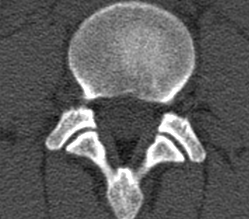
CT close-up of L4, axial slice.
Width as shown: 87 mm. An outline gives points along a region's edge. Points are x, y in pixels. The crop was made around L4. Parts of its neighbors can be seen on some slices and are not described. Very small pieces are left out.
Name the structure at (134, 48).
The vertebral body of L4.
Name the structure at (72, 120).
The right superior articular process of L4.
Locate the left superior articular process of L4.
Outline (164, 113) (179, 114) (189, 119) (191, 127) (205, 149) (206, 158) (202, 163) (192, 163) (173, 138) (158, 130).
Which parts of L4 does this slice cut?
The vertebral body and both superior articular processes.